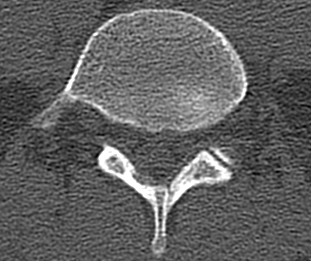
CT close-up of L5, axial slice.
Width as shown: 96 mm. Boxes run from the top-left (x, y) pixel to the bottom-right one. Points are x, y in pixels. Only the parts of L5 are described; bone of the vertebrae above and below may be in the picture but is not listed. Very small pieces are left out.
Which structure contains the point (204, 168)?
The left lamina of L5.
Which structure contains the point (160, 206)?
The spinous process of L5.
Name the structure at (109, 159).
The right lamina of L5.
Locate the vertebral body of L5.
Box (60, 6) to (248, 129).
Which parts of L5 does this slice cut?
The vertebral body, both laminae and the spinous process.